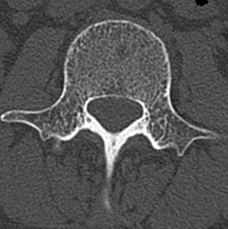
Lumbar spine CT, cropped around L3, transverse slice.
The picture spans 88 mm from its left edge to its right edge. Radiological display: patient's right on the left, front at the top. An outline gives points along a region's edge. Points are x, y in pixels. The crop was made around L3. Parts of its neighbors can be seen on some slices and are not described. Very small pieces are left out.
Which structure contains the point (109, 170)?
The spinous process of L3.
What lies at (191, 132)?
The left transverse process of L3.
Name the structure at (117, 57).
The vertebral body of L3.
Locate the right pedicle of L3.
Outline 63,82 75,90 96,97 88,106 89,113 53,111 52,105 61,94.
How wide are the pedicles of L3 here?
Widths on this slice: right pedicle about 11 mm, left pedicle about 12 mm.